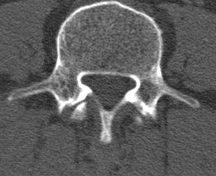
CT of the L3 vertebra, 6 transverse slices.
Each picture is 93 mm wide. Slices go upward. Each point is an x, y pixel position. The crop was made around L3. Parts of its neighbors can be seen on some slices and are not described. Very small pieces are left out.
Image 1, axial, parts of L3: right inferior articular process of L3 at (79, 113); left inferior articular process of L3 at (137, 119).
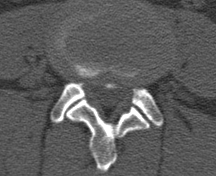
Image 2, axial, parts of L3: right lamina of L3 at (91, 118); left lamina of L3 at (125, 124); right inferior articular process of L3 at (76, 111); left inferior articular process of L3 at (140, 121); spinous process of L3 at (103, 151).
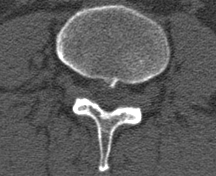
Image 3, axial, parts of L3: vertebral body of L3 at (114, 43); right lamina of L3 at (83, 106); left lamina of L3 at (123, 115); spinous process of L3 at (105, 138).
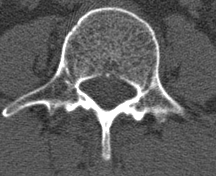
Image 4, axial, parts of L3: vertebral body of L3 at (111, 42); right pedicle of L3 at (62, 80); left pedicle of L3 at (154, 88); right transverse process of L3 at (38, 96); left transverse process of L3 at (173, 107); right lamina and pars region of L3 at (70, 101); left lamina and pars region of L3 at (137, 107); spinous process of L3 at (106, 149).
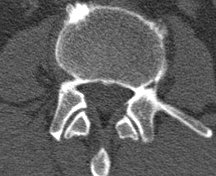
Image 5, axial, parts of L3: vertebral body of L3 at (109, 44); right pedicle of L3 at (71, 85); left pedicle of L3 at (149, 90); left transverse process of L3 at (185, 119); right superior articular process of L3 at (75, 101); left superior articular process of L3 at (135, 109); right lamina and pars region of L3 at (62, 95); left lamina and pars region of L3 at (154, 106).
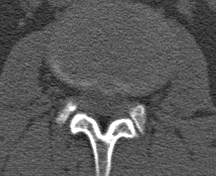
Image 6, axial, parts of L3: right superior articular process of L3 at (70, 107); left superior articular process of L3 at (138, 113).
Summary: On image 4 the right pedicle is about 13 mm wide and the left pedicle about 11 mm. The interpedicular distance on image 4 is about 23 mm. The bony canal measures about 12 mm from front to back in the midline. The vertebral body measures about 45 mm across at its waist and 32 mm from front to back.